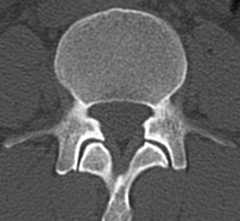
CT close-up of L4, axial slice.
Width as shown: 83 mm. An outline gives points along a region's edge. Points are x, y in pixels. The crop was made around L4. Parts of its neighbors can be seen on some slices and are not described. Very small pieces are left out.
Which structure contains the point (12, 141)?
The right transverse process of L4.
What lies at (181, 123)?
The left lamina and pars region of L4.
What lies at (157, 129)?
The left superior articular process of L4.
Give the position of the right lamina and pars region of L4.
Outline (67, 117) (82, 117) (78, 118) (68, 123) (65, 126) (65, 127) (64, 127) (60, 131) (60, 133) (59, 134) (59, 139) (58, 138) (54, 134) (54, 132) (56, 130) (57, 124) (58, 122) (63, 118) (66, 118).